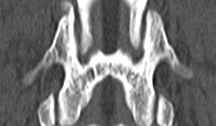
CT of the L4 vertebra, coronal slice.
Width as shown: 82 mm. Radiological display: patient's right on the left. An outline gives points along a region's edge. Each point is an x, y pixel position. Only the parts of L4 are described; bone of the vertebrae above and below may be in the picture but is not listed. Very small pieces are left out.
Of L4, the slice shows the left transverse process, both superior articular processes, both laminae with the pars regions and both inferior articular processes.
The left transverse process of L4 is at outline 178,59 181,64 184,66 185,72 186,72 186,69 190,71 190,75 186,78 184,75 182,78 182,75 178,72.
The right superior articular process of L4 is at outline 63,0 70,0 74,4 76,14 75,36 79,44 78,54 61,54 54,43 57,25 61,16 65,13 60,10 60,2.
Position of the left superior articular process of L4: outline 148,9 160,12 165,21 166,40 161,49 142,48.
Position of the right lamina and pars region of L4: outline 54,39 56,47 62,54 78,54 82,65 87,62 93,52 101,49 105,54 111,54 111,76 95,86 91,101 82,109 73,97 60,92 65,73 61,64 55,63 49,69 40,70 37,78 32,81 24,79 40,63.
Left lamina and pars region of L4: outline 166,36 178,56 178,70 174,70 166,60 162,59 154,75 155,92 142,96 128,109 122,84 111,77 111,54 116,49 122,49 136,63 142,57 142,48 160,49.
The right inferior articular process of L4 is at outline 59,91 74,97 82,107 80,117 73,125 60,125 58,122.
The left inferior articular process of L4 is at outline 153,92 156,94 153,108 154,123 151,125 138,125 133,121 130,109 138,98.